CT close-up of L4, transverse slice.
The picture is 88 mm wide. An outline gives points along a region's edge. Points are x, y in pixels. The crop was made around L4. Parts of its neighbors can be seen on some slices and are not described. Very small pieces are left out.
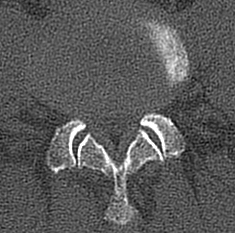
Findings: Parts of L4 on this slice: the vertebral body, both laminae, both inferior articular processes and the spinous process.
Position of the vertebral body of L4: outline 154,17 175,27 188,54 187,78 174,86 166,84 158,56 132,21.
Right lamina of L4: outline 95,140 104,146 114,161 121,163 122,171 104,175 98,171 81,168 90,157.
Position of the left lamina of L4: outline 137,137 153,161 145,164 136,173 131,174 122,171 121,162 124,159 128,145.
Right inferior articular process of L4: outline 86,134 93,136 94,146 90,158 80,168 75,165 77,147.
Position of the left inferior articular process of L4: outline 140,129 146,130 157,143 164,155 163,162 151,160 141,146 137,138.
Position of the spinous process of L4: outline 120,171 131,173 127,192 130,202 138,212 132,223 127,225 119,225 106,219 106,209 113,194 113,181 109,175.